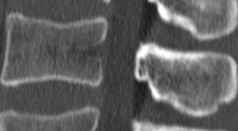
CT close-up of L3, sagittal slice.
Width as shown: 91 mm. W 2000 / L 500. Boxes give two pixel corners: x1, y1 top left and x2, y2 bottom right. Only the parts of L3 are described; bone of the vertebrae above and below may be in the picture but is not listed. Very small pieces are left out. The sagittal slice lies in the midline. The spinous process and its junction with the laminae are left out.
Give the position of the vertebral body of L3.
Box x1=0 y1=12 x2=109 y2=88.
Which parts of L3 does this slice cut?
The vertebral body.
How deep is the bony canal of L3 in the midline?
The bony canal measures about 12 mm from front to back in the midline.